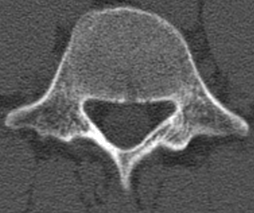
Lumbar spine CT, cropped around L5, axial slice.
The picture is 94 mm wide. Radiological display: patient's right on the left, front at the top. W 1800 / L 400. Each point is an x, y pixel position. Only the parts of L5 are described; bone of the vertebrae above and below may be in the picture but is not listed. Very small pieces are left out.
Position of the vertebral body of L5: (118, 53).
The right pedicle of L5 is at (60, 103).
The left pedicle of L5 is at (191, 106).
Position of the right transverse process of L5: (28, 116).
Left transverse process of L5: (220, 120).
Right lamina and pars region of L5: (66, 130).
The left lamina and pars region of L5 is at (174, 135).
Position of the spinous process of L5: (124, 171).
Parts of L5 on this slice: the vertebral body, both pedicles, both transverse processes, both laminae with the pars regions and the spinous process.